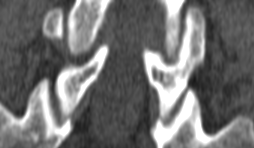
CT of the L5 vertebra, coronal slice.
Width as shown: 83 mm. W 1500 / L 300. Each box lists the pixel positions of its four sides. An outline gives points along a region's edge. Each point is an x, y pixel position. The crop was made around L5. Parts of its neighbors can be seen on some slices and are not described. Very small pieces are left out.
The slice cuts L5 through both superior articular processes, both laminae with the pars regions and both inferior articular processes.
Right superior articular process of L5: box left=42, top=8, right=65, bottom=39.
Left superior articular process of L5: box left=178, top=8, right=208, bottom=57.
The right lamina and pars region of L5 is at outline (103, 45) (110, 45) (112, 51) (105, 59) (103, 81) (94, 82) (84, 93) (85, 97) (80, 98) (66, 82) (56, 81) (64, 64) (87, 63).
Position of the left lamina and pars region of L5: box left=141, top=48, right=206, bottom=95.
The right inferior articular process of L5 is at box left=53, top=81, right=81, bottom=119.
Left inferior articular process of L5: box left=157, top=91, right=185, bottom=121.